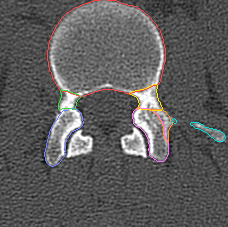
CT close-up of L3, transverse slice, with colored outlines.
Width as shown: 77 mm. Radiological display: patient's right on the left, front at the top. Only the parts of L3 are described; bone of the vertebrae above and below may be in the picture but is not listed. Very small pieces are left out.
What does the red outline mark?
The vertebral body of L3.
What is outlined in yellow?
The left pedicle of L3.
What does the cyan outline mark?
The left transverse process of L3.
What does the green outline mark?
The right pedicle of L3.
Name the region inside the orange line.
The left lamina and pars region of L3.
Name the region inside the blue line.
The right superior articular process of L3.
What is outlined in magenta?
The left superior articular process of L3.